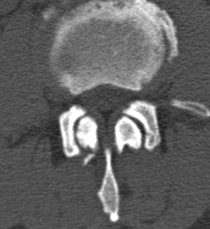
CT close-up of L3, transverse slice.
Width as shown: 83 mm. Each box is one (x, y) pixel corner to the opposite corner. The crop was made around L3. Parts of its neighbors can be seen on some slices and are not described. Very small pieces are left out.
- Parts of L3 on this slice: both laminae, both inferior articular processes and the spinous process.
The right lamina of L3 is at box (82, 122) to (99, 165).
Position of the left lamina of L3: box (113, 119) to (132, 154).
Right inferior articular process of L3: box (62, 120) to (91, 158).
The left inferior articular process of L3 is at box (120, 117) to (153, 150).
Spinous process of L3: box (97, 161) to (121, 223).